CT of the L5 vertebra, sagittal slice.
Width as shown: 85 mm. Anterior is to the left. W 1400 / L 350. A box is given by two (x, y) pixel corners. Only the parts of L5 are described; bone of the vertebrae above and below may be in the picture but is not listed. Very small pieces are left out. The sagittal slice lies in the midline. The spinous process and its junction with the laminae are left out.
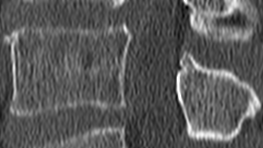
The slice cuts L5 through the vertebral body. The body is about 29 mm high at the front, 26 mm centrally and 26 mm at the back. The bony canal measures about 17 mm from front to back in the midline.
Vertebral body of L5: box (0, 23)-(132, 116).